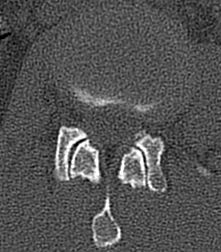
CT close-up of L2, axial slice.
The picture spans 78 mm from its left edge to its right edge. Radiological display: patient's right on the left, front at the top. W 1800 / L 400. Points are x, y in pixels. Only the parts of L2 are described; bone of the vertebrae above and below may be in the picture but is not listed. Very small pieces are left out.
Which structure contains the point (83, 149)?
The right inferior articular process of L2.
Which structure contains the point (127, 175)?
The left lamina of L2.
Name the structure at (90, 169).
The right lamina of L2.
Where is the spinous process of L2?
(106, 232).
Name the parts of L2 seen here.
Both laminae, both inferior articular processes and the spinous process.